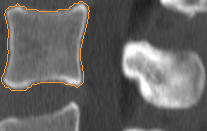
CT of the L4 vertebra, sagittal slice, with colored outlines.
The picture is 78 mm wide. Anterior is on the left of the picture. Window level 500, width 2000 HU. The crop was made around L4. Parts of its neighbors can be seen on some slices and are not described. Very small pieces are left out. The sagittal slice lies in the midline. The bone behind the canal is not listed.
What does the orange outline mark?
The vertebral body of L4.